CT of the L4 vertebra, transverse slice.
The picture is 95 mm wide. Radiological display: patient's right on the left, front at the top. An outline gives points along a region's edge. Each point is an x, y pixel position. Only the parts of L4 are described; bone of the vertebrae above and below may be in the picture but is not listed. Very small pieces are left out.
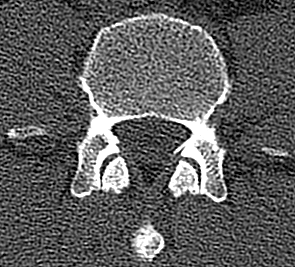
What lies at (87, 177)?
The right superior articular process of L4.
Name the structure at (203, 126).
The left pedicle of L4.
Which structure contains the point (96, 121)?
The right pedicle of L4.
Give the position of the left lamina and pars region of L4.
Outline 196,137 216,137 218,139 226,150 223,165 215,150 201,139.